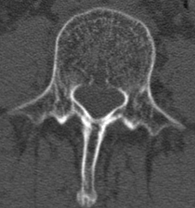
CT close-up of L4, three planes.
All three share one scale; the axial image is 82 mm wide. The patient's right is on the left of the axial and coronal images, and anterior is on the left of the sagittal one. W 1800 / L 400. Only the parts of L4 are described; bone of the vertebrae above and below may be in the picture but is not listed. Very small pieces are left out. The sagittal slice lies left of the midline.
Image 1, axial, parts of L4: the vertebral body, both pedicles, both transverse processes, both laminae with the pars regions and the spinous process.
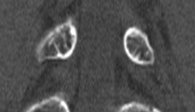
Image 2, coronal, parts of L4: both pedicles, the right superior articular process and the right lamina and pars region.
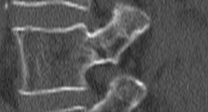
Image 3, sagittal, parts of L4: the vertebral body, the left pedicle, the left superior articular process and the left lamina and pars region.
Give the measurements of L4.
- On image 1 the right pedicle is about 12 mm wide and the left pedicle about 12 mm.
- On image 1 the pedicles lie about 20 mm apart.
- The bony canal measures about 11 mm from front to back in the midline.